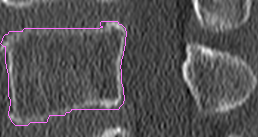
CT close-up of L5, sagittal slice, with colored outlines.
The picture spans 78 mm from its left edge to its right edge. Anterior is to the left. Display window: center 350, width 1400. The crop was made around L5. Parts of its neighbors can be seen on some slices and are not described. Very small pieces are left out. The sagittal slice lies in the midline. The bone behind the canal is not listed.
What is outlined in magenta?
The vertebral body of L5.